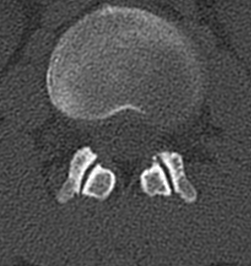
CT close-up of L1, transverse slice.
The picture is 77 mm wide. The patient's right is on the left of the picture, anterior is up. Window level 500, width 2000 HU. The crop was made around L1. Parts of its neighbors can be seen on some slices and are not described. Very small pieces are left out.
The slice cuts L1 through the vertebral body, both laminae and both inferior articular processes.